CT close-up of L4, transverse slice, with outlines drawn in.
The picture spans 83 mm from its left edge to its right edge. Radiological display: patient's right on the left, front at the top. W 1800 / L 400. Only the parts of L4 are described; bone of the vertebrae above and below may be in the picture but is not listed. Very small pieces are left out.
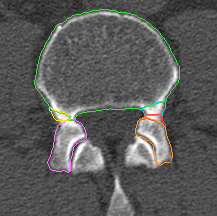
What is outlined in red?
The left lamina and pars region of L4.
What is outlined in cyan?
The left pedicle of L4.
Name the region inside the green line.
The vertebral body of L4.
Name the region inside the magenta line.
The right superior articular process of L4.
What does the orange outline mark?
The left superior articular process of L4.
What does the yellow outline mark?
The right pedicle of L4.